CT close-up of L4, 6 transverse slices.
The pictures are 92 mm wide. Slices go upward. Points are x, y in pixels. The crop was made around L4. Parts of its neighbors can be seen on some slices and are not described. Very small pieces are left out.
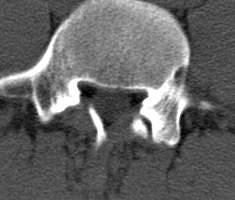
Image 1, axial, parts of L4: left inferior articular process of L4 at (139, 127).
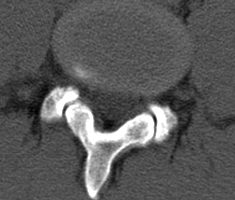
Image 2, axial, parts of L4: right lamina of L4 at (83, 128); left lamina of L4 at (128, 135); right inferior articular process of L4 at (73, 110); left inferior articular process of L4 at (145, 121); spinous process of L4 at (99, 160).
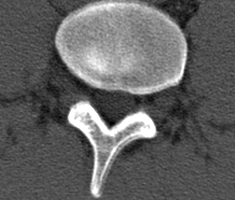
Image 3, axial, parts of L4: vertebral body of L4 at (129, 46); right lamina of L4 at (82, 115); left lamina of L4 at (138, 125); spinous process of L4 at (104, 153).
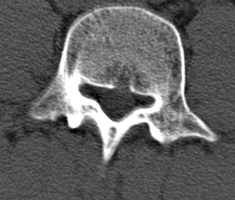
Image 4, axial, parts of L4: vertebral body of L4 at (131, 47); right pedicle of L4 at (63, 86); left pedicle of L4 at (175, 101); right transverse process of L4 at (36, 108); left transverse process of L4 at (196, 127); right lamina and pars region of L4 at (76, 113); left lamina and pars region of L4 at (164, 127); spinous process of L4 at (109, 145).
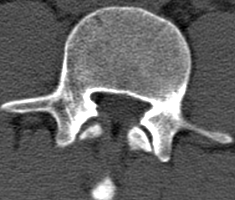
Image 5, axial, parts of L4: vertebral body of L4 at (127, 50); right pedicle of L4 at (67, 87); left pedicle of L4 at (172, 104); right transverse process of L4 at (41, 103); left transverse process of L4 at (219, 137); right superior articular process of L4 at (69, 120); left superior articular process of L4 at (160, 131); right lamina and pars region of L4 at (61, 103); left lamina and pars region of L4 at (175, 122).
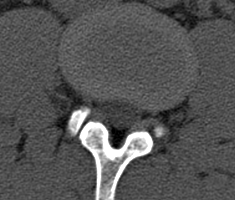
Image 6, axial, parts of L4: right superior articular process of L4 at (77, 117); left superior articular process of L4 at (158, 131).
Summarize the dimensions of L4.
- On image 5 the right pedicle is about 14 mm wide and the left pedicle about 12 mm.
- The interpedicular distance on image 5 is about 31 mm.
- Midline anteroposterior diameter of the bony canal: about 11 mm.
- The vertebral body measures about 51 mm across at its waist and 33 mm from front to back.